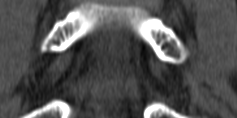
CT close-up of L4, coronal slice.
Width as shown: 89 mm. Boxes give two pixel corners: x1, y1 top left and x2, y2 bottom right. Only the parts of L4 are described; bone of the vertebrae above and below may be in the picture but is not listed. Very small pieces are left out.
Vertebral body of L4: box x1=76 y1=3 x2=151 y2=36.
Position of the right pedicle of L4: box x1=41 y1=10 x2=89 y2=53.
The left pedicle of L4 is at box x1=142 y1=17 x2=186 y2=63.
- Parts of L4 on this slice: the vertebral body and both pedicles.
- Widths on this slice: right pedicle about 11 mm, left pedicle about 11 mm.
- The interpedicular distance on this slice is about 24 mm.